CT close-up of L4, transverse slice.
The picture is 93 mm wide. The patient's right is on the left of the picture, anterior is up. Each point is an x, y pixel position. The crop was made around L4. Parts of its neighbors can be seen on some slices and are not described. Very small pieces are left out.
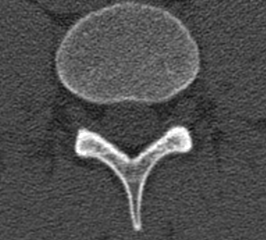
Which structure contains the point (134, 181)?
The spinous process of L4.
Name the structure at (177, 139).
The left lamina of L4.
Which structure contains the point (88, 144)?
The right lamina of L4.
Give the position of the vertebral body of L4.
(128, 52).